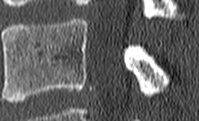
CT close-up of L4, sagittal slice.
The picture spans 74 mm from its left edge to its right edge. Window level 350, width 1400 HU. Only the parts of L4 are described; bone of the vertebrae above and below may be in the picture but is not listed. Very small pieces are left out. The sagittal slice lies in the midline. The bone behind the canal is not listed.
The slice cuts L4 through the vertebral body. Body height: about 29 mm anterior, 24 mm central, 27 mm posterior.